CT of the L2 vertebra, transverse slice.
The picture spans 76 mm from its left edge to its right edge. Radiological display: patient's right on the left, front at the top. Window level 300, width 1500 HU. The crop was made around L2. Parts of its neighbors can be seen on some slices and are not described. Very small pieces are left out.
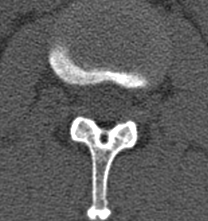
Parts of L2 on this slice: the vertebral body, both laminae and the spinous process.